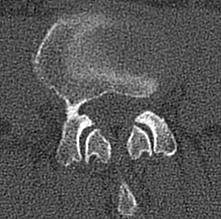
Lumbar spine CT, cropped around L4, axial slice.
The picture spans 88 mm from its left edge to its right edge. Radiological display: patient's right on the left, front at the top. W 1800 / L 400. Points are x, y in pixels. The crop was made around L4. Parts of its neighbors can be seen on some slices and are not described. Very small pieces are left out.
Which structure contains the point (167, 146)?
The left superior articular process of L4.
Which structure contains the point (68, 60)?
The vertebral body of L4.
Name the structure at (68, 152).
The right superior articular process of L4.
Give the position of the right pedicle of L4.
(70, 109).